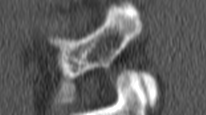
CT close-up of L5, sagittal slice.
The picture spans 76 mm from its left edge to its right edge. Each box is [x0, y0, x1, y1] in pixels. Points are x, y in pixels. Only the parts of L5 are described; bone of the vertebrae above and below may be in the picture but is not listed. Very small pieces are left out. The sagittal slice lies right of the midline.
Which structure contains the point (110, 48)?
The right lamina and pars region of L5.
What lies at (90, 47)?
The right pedicle of L5.
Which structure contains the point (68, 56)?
The vertebral body of L5.
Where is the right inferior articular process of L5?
Box [140, 71, 158, 109].